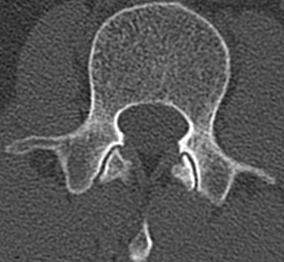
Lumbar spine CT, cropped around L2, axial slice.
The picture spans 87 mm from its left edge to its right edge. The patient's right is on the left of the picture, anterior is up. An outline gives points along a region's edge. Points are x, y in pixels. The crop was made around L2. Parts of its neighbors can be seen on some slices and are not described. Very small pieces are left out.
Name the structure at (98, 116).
The right pedicle of L2.
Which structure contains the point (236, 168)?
The left transverse process of L2.
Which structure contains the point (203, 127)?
The left pedicle of L2.
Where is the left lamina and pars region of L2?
Outline 186,133 214,137 228,155 230,158 230,173 233,177 232,189 228,193 214,168 208,150 196,141 184,136.
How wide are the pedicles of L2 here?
On this slice the right pedicle is about 10 mm wide and the left pedicle about 8 mm.